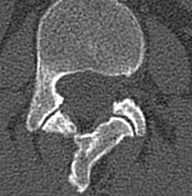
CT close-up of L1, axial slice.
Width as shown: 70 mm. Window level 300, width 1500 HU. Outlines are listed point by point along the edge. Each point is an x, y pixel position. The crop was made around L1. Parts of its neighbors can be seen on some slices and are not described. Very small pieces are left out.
Findings: The slice cuts L1 through both laminae, both inferior articular processes and the spinous process.
Position of the right lamina of L1: outline 64,114 75,124 79,134 89,132 86,155 77,153 78,148 72,136 64,136 58,132.
The left lamina of L1 is at outline 109,119 122,141 105,155 86,155 89,132.
The right inferior articular process of L1 is at outline 58,110 65,114 58,132 43,131 44,123.
The left inferior articular process of L1 is at outline 113,116 122,116 127,119 133,126 135,136 121,140 109,119.
Position of the spinous process of L1: outline 75,155 103,155 93,167 91,184 84,193 78,193 67,182.